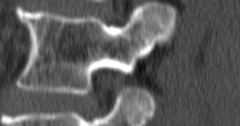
CT of the L3 vertebra, sagittal slice.
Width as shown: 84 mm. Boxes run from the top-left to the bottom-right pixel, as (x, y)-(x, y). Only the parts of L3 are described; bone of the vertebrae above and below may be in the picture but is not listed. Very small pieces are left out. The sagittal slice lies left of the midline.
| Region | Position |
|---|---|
| vertebral body of L3 | box (15, 7)-(109, 96) |
| left pedicle of L3 | box (97, 25)-(125, 70) |
| left superior articular process of L3 | box (124, 2)-(176, 48) |
| left lamina and pars region of L3 | box (120, 27)-(152, 75) |
The slice cuts L3 through the vertebral body, the left pedicle, the left superior articular process and the left lamina and pars region.